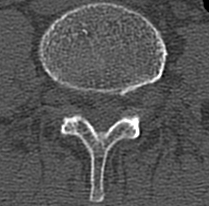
CT close-up of L4, transverse slice.
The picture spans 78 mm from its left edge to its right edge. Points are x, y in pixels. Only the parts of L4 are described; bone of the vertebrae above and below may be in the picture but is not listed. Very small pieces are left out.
The slice cuts L4 through the vertebral body, both laminae and the spinous process.
Vertebral body of L4: (97, 48).
The right lamina of L4 is at (77, 126).
Position of the left lamina of L4: (127, 127).
Position of the spinous process of L4: (98, 161).